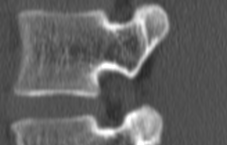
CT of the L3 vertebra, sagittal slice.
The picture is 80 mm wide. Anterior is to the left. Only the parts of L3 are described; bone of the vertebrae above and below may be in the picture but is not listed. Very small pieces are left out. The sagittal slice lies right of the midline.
Parts of L3 on this slice: the vertebral body, the right pedicle, the right superior articular process and the right lamina and pars region.